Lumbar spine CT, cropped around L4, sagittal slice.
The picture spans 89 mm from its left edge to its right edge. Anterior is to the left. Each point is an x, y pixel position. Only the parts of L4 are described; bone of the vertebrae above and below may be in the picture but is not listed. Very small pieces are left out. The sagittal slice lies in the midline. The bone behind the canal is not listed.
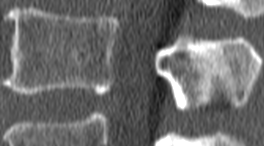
The vertebral body of L4 is at (49, 52).
The slice cuts L4 through the vertebral body. The bony canal measures about 14 mm from front to back in the midline.